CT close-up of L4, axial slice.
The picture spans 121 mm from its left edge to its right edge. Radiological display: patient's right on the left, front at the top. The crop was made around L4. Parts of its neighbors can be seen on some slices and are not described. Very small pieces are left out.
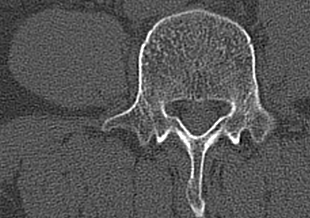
Parts of L4 on this slice: the vertebral body, both pedicles, both transverse processes, both laminae with the pars regions and the spinous process. On this slice the right pedicle is about 12 mm wide.